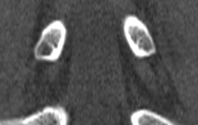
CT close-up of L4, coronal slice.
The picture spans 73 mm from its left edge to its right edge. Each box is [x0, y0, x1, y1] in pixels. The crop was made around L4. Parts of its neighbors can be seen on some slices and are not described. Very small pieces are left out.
- The slice cuts L4 through both pedicles.
- On this slice the right pedicle is about 10 mm wide and the left pedicle about 9 mm.
The right pedicle of L4 is at box [34, 21, 67, 61].
Position of the left pedicle of L4: box [123, 14, 156, 59].